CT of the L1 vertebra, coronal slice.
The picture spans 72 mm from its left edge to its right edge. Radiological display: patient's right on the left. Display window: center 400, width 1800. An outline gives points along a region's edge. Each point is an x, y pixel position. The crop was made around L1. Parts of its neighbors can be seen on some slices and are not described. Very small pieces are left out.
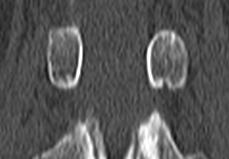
The slice cuts L1 through both pedicles. On this slice the right pedicle is about 12 mm wide and the left pedicle about 14 mm.
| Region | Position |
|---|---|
| right pedicle of L1 | outline (72, 27) (84, 46) (82, 76) (76, 88) (56, 88) (47, 73) (47, 40) (53, 30) |
| left pedicle of L1 | outline (163, 27) (176, 31) (187, 44) (190, 71) (183, 89) (154, 89) (147, 82) (146, 45) |